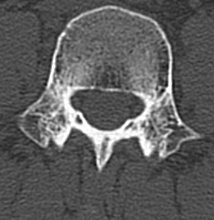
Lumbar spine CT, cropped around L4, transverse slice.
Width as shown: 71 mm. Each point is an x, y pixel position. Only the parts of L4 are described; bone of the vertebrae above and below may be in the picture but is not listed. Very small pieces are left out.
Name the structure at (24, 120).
The right transverse process of L4.
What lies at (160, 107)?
The left pedicle of L4.
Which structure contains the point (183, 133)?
The left transverse process of L4.
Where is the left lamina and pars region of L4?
(154, 136).
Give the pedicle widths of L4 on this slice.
On this slice the right pedicle is about 10 mm wide and the left pedicle about 10 mm.